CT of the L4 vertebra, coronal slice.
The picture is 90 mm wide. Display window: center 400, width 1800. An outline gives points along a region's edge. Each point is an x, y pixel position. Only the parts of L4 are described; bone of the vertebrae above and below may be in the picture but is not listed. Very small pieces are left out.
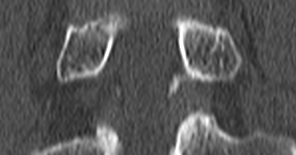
- Parts of L4 on this slice: the vertebral body and both pedicles.
- On this slice the right pedicle is about 16 mm wide and the left pedicle about 19 mm.
- The interpedicular distance on this slice is about 22 mm.
The vertebral body of L4 appears in 2 pieces: outline 109,12 129,17 127,28 117,34 113,43 111,35 84,32 73,25 80,25 89,18; outline 176,15 194,16 212,27 202,29 190,40 183,38 178,42 177,33 172,25.
Right pedicle of L4: outline 68,24 85,32 112,35 113,50 102,75 81,81 57,80 55,64.
The left pedicle of L4 is at outline 212,25 227,28 234,39 240,58 236,77 214,83 184,78 175,87 175,77 182,75 178,42.